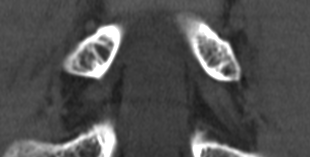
CT close-up of L4, coronal slice.
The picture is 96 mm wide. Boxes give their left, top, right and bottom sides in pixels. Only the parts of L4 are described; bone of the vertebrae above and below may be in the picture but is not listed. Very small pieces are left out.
Parts of L4 on this slice: the vertebral body and both pedicles. On this slice the right pedicle is about 13 mm wide and the left pedicle about 12 mm. The interpedicular distance on this slice is about 24 mm.
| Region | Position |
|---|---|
| vertebral body of L4 | box left=176, top=13, right=210, bottom=34 |
| right pedicle of L4 | box left=66, top=24, right=124, bottom=80 |
| left pedicle of L4 | box left=187, top=26, right=242, bottom=82 |